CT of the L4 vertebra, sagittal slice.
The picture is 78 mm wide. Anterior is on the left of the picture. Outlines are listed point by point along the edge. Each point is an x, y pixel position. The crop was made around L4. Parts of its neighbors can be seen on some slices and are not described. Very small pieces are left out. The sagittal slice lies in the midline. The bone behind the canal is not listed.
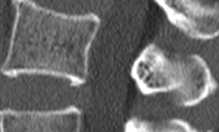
Position of the vertebral body of L4: outline (11, 0) (39, 0) (56, 13) (97, 14) (101, 30) (92, 40) (85, 86) (69, 86) (54, 75) (1, 74) (14, 25).
- Parts of L4 on this slice: the vertebral body.
- Body height: about 28 mm anterior, 23 mm central, 27 mm posterior.
- Midline anteroposterior diameter of the bony canal: about 17 mm.